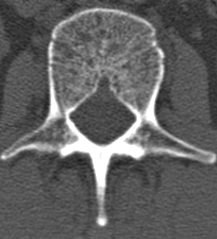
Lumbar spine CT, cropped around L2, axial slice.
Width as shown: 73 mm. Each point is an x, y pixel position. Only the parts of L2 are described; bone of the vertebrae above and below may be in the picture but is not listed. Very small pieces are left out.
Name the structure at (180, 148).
The left transverse process of L2.
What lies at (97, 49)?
The vertebral body of L2.
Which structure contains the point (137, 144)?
The left lamina and pars region of L2.
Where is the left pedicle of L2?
(145, 118).
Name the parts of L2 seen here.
The vertebral body, both pedicles, both transverse processes, both laminae with the pars regions and the spinous process.
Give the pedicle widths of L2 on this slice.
On this slice the right pedicle is about 8 mm wide and the left pedicle about 7 mm.